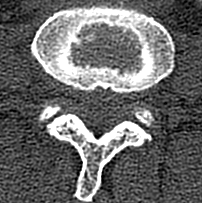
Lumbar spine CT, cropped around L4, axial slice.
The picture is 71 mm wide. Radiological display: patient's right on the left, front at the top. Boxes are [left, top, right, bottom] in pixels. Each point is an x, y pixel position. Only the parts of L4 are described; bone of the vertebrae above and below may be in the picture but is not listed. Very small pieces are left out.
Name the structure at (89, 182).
The spinous process of L4.
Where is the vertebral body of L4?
Box [30, 4, 175, 94].